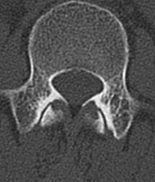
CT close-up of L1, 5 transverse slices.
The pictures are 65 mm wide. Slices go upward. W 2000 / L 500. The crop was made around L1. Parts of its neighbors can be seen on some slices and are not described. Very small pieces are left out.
Image 1, axial, parts of L1: both inferior articular processes.
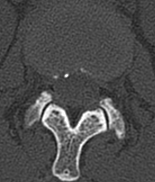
Image 2, axial, parts of L1: both laminae, both inferior articular processes and the spinous process.
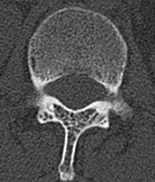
Image 3, axial, parts of L1: the vertebral body, both pedicles, both laminae with the pars regions and the spinous process.
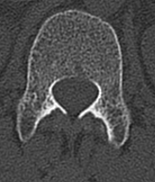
Image 4, axial, parts of L1: the vertebral body, both pedicles, both superior articular processes and both laminae with the pars regions.
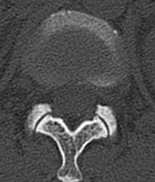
Image 5, axial, parts of L1: the vertebral body and both superior articular processes.
Widths on image 4: right pedicle about 12 mm, left pedicle about 10 mm. On image 4 the pedicles lie about 18 mm apart. Midline anteroposterior diameter of the bony canal: about 15 mm. The vertebral body measures about 40 mm across at its waist and 27 mm from front to back.